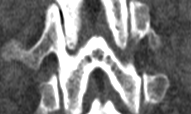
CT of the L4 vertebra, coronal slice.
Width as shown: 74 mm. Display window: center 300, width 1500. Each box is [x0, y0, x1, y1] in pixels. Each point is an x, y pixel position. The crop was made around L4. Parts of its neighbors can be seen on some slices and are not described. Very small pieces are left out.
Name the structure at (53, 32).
The right superior articular process of L4.
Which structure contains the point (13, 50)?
The right transverse process of L4.
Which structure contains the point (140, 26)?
The left superior articular process of L4.
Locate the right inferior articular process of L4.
Box [58, 76, 83, 113].